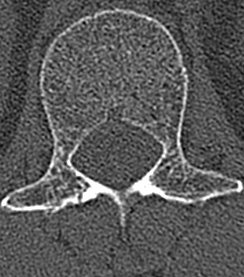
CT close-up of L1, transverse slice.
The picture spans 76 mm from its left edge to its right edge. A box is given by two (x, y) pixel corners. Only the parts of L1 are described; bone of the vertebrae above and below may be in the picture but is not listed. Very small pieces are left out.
Parts of L1 on this slice: the vertebral body, both pedicles, both transverse processes, both laminae with the pars regions and the spinous process. Widths on this slice: right pedicle about 7 mm, left pedicle about 7 mm. The interpedicular distance on this slice is about 26 mm.
Vertebral body of L1: box (37, 8)-(191, 146).
Position of the right pedicle of L1: box (45, 140)-(79, 173).
The left pedicle of L1 is at box (155, 136)-(193, 168).
Right transverse process of L1: box (0, 180)-(41, 212).
Left transverse process of L1: box (198, 169)-(243, 200).
Position of the right lamina and pars region of L1: box (38, 169)-(120, 216).
The left lamina and pars region of L1 is at box (125, 165)-(207, 205).
Spinous process of L1: box (118, 206)-(126, 227).